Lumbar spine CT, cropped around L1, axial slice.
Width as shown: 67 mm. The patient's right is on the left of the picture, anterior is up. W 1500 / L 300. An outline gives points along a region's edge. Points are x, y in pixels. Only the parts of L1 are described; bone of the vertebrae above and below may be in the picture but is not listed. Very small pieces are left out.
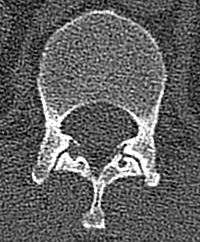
- Of L1, the slice shows the vertebral body, both pedicles, both superior articular processes and the left lamina and pars region.
Position of the vertebral body of L1: outline 93,10 133,19 158,41 168,72 158,122 134,120 104,103 66,118 43,114 36,78 44,46 59,26.
Position of the right pedicle of L1: outline 45,113 64,116 61,129 46,130 44,127.
Left pedicle of L1: outline 136,119 157,121 154,134 139,131.
Right superior articular process of L1: outline 55,132 68,134 75,140 60,154 50,176 38,185 32,180 31,172 44,136.
Position of the left superior articular process of L1: outline 135,136 145,138 155,146 155,167 161,176 159,185 155,188 145,184 144,177 139,173 138,161 127,155 121,144 124,140.
Left lamina and pars region of L1: outline 138,131 153,133 155,146 151,142 137,136.